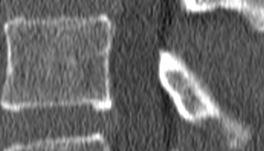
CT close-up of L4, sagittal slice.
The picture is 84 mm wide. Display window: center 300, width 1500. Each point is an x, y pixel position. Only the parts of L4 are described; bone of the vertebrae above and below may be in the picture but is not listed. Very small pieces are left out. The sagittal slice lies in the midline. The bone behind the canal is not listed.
{"vertebral body of L4": "(49, 61)"}
Parts of L4 on this slice: the vertebral body. Body height: about 31 mm anterior, 28 mm central, 31 mm posterior.